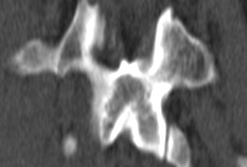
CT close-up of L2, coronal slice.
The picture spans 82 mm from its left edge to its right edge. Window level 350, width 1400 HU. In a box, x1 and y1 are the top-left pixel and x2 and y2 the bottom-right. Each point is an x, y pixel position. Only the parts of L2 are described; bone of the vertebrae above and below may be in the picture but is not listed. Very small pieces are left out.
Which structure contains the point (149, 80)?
The left lamina and pars region of L2.
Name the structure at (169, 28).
The left superior articular process of L2.
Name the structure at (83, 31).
The right superior articular process of L2.
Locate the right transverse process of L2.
Box x1=10 y1=38 x2=51 y2=75.